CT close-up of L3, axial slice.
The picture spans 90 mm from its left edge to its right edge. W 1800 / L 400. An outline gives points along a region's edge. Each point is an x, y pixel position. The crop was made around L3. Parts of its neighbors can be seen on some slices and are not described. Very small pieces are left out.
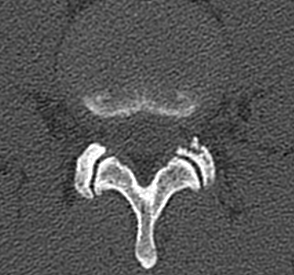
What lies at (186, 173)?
The left inferior articular process of L3.
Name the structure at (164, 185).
The left lamina of L3.
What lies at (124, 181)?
The right lamina of L3.
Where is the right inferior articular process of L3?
Outline 107,156 119,160 110,189 97,196 93,192 95,169 98,162.